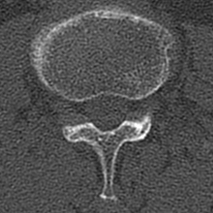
CT of the L3 vertebra, transverse slice.
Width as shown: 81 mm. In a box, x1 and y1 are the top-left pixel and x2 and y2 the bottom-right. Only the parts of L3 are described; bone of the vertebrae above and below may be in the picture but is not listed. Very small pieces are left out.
The slice cuts L3 through the vertebral body, both laminae and the spinous process.
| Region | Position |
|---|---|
| vertebral body of L3 | box x1=26 y1=4 x2=176 y2=103 |
| right lamina of L3 | box x1=62 y1=121 x2=109 y2=151 |
| left lamina of L3 | box x1=109 y1=115 x2=152 y2=151 |
| spinous process of L3 | box x1=95 y1=149 x2=120 y2=203 |